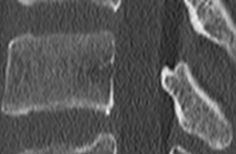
CT close-up of L4, sagittal slice.
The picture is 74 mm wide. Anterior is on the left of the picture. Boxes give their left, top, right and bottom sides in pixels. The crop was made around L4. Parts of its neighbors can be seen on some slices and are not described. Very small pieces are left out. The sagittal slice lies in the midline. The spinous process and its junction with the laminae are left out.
Parts of L4 on this slice: the vertebral body. Body height: about 26 mm anterior, 23 mm central, 26 mm posterior. Midline anteroposterior diameter of the bony canal: about 15 mm.
Vertebral body of L4: box left=1, top=31, right=117, bottom=118.